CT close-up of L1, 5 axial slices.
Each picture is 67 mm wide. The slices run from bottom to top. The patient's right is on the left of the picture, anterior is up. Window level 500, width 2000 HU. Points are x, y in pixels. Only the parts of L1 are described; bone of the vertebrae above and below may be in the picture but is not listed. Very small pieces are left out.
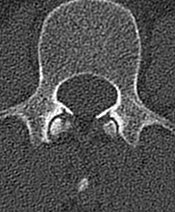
Image 1, axial, parts of L1: right inferior articular process of L1 at (58, 126); left inferior articular process of L1 at (109, 127); spinous process of L1 at (83, 182).
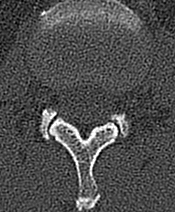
Image 2, axial, parts of L1: right lamina of L1 at (69, 136); left lamina of L1 at (100, 137); right inferior articular process of L1 at (52, 131); left inferior articular process of L1 at (115, 130); spinous process of L1 at (88, 190).
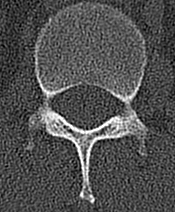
Image 3, axial, parts of L1: vertebral body of L1 at (86, 44); right pedicle of L1 at (45, 108); left pedicle of L1 at (129, 111); right lamina and pars region of L1 at (54, 124); left lamina and pars region of L1 at (116, 127); spinous process of L1 at (84, 155).
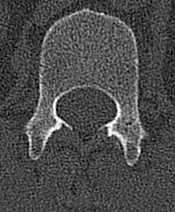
Image 4, axial, parts of L1: vertebral body of L1 at (87, 48); right pedicle of L1 at (45, 105); left pedicle of L1 at (130, 107); right superior articular process of L1 at (37, 142); left superior articular process of L1 at (132, 152); right lamina and pars region of L1 at (36, 119); left lamina and pars region of L1 at (134, 123).
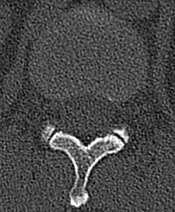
Image 5, axial, parts of L1: vertebral body of L1 at (88, 14); right superior articular process of L1 at (49, 128); left superior articular process of L1 at (121, 132).
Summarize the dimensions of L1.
Summary: On image 4 the right pedicle is about 7 mm wide and the left pedicle about 9 mm. The interpedicular distance on image 4 is about 23 mm. Midline anteroposterior diameter of the bony canal: about 17 mm. The body is about 39 mm wide and 30 mm deep at mid-height.